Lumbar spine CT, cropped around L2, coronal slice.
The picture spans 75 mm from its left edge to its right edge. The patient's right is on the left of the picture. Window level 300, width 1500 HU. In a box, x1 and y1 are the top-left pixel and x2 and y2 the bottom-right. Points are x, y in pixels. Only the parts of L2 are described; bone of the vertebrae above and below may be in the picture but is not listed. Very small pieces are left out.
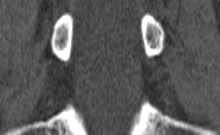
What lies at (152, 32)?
The left pedicle of L2.
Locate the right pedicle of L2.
Box x1=50 y1=13 x2=74 y2=62.
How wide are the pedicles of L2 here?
Widths on this slice: right pedicle about 8 mm, left pedicle about 8 mm.